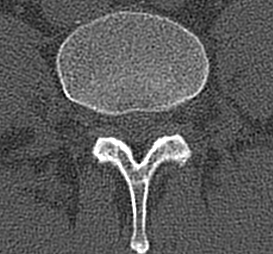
CT of the L4 vertebra, axial slice.
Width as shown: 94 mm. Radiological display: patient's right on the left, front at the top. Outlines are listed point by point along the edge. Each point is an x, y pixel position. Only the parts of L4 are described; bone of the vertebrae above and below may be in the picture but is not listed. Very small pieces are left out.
Position of the vertebral body of L4: outline 128,6 177,19 204,40 211,76 197,99 161,114 105,117 64,97 54,73 58,44 77,21.
The right lamina of L4 is at outline 100,136 114,136 132,148 139,177 124,178 111,165 100,165 93,159 91,150.
Left lamina of L4: outline 172,133 181,133 189,143 192,156 188,163 179,166 168,161 162,164 153,176 138,177 138,162 153,142.
Position of the spinous process of L4: outline 139,176 152,176 147,218 151,247 147,253 136,253 129,247 132,214 128,188 124,178.
Of L4, the slice shows the vertebral body, both laminae and the spinous process.